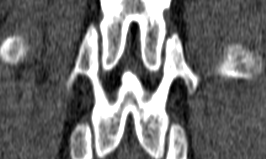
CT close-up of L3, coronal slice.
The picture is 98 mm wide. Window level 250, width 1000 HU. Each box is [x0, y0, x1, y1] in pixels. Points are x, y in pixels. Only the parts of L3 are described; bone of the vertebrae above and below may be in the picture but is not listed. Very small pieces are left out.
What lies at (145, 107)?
The left lamina and pars region of L3.
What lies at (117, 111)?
The right lamina and pars region of L3.
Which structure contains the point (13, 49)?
The right transverse process of L3.
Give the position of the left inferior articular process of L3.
Box [139, 118, 169, 146].
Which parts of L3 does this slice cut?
Both transverse processes, both superior articular processes, both laminae with the pars regions and both inferior articular processes.